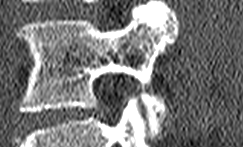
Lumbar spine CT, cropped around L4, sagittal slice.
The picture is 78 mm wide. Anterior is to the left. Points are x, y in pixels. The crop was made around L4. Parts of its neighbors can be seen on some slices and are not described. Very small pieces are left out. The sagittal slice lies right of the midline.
Position of the vertebral body of L4: (58, 79).
Right pedicle of L4: (102, 49).
Position of the right superior articular process of L4: (154, 26).
The right lamina and pars region of L4 is at (138, 63).
Right inferior articular process of L4: (153, 111).
Findings: The slice cuts L4 through the vertebral body, the right pedicle, the right superior articular process, the right lamina and pars region and the right inferior articular process.